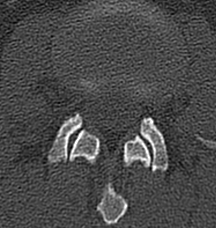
CT close-up of L2, axial slice.
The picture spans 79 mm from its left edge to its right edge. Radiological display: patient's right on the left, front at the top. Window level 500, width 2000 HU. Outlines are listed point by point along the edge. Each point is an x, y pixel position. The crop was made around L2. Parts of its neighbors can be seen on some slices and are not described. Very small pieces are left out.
Findings: Parts of L2 on this slice: both laminae, both inferior articular processes and the spinous process.
Position of the right lamina of L2: outline (90, 134) (95, 134) (101, 139) (101, 153) (94, 164) (88, 163) (81, 157).
Position of the left lamina of L2: outline (127, 139) (134, 141) (135, 154) (138, 161) (130, 167) (126, 167) (123, 161) (123, 144).
Position of the right inferior articular process of L2: outline (84, 129) (90, 136) (81, 157) (71, 162) (68, 159) (70, 149) (77, 133).
Position of the left inferior articular process of L2: outline (134, 135) (140, 135) (150, 150) (152, 164) (148, 169) (136, 159).
Spinous process of L2: outline (108, 184) (129, 203) (126, 215) (111, 227) (95, 211).